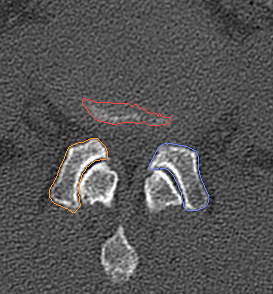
CT of the L4 vertebra, axial slice, with regions outlined in color.
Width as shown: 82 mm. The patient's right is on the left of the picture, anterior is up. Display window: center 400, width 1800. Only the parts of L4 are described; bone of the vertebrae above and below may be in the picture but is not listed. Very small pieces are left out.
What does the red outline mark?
The vertebral body of L4.
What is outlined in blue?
The left superior articular process of L4.
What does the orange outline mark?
The right superior articular process of L4.